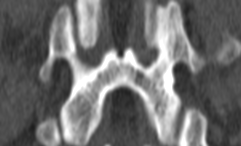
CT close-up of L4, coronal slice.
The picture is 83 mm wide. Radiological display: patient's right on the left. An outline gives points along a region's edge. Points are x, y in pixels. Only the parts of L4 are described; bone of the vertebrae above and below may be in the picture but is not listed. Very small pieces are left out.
The slice cuts L4 through the left transverse process, both superior articular processes, both laminae with the pars regions and both inferior articular processes.
Left transverse process of L4: outline 224,32 240,40 240,57 229,66 213,64 205,57 209,56.
Position of the right superior articular process of L4: outline 66,2 74,16 78,49 57,57 48,51 48,28 54,11.
Left superior articular process of L4: outline 167,0 181,3 186,37 174,47 149,46 156,7.
Right lamina and pars region of L4: outline 109,48 116,48 120,54 120,88 109,94 103,120 93,131 86,115 78,107 60,107 70,91 72,76 68,63 62,58 58,60 48,83 38,80 38,69 46,59 48,51 58,57 77,52 85,63 92,66 96,65.
Position of the left lamina and pars region of L4: outline 187,32 194,47 208,60 208,66 199,75 192,75 181,63 177,65 176,90 182,104 161,107 149,125 140,99 131,90 120,88 120,55 132,46 148,65 156,56 154,46 178,45.
Position of the right inferior articular process of L4: outline 67,106 79,107 90,122 94,133 87,145 67,145 61,137 59,111.
Left inferior articular process of L4: outline 167,103 183,104 171,145 158,141 151,126 157,110.